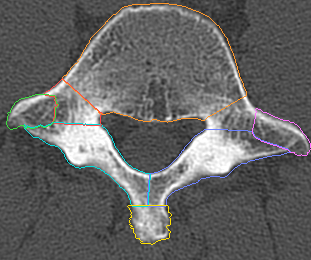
Lumbar spine CT, cropped around L5, transverse slice, with regions outlined in color.
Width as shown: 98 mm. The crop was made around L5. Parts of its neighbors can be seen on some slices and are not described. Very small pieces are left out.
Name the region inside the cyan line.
The right lamina and pars region of L5.
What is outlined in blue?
The left lamina and pars region of L5.
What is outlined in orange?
The vertebral body of L5.
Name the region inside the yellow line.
The spinous process of L5.
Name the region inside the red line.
The right pedicle of L5.
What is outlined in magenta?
The left transverse process of L5.
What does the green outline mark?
The right transverse process of L5.